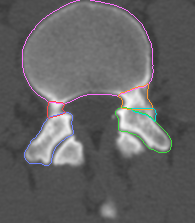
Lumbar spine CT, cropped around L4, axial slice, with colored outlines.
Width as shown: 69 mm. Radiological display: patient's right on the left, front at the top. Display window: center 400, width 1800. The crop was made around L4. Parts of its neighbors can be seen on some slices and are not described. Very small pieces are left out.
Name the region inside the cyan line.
The left lamina and pars region of L4.
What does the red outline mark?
The right pedicle of L4.
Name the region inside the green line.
The left superior articular process of L4.
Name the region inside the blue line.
The right superior articular process of L4.
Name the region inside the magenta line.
The vertebral body of L4.
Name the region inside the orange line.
The left pedicle of L4.